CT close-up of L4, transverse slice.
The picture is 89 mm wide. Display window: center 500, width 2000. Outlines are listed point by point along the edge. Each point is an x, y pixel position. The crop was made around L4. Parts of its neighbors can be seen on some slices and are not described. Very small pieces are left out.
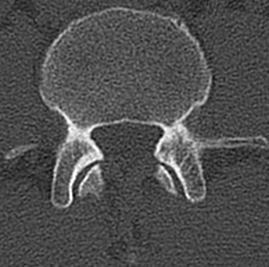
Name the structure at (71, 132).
The right pedicle of L4.
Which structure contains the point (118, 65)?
The vertebral body of L4.
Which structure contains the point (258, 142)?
The left transverse process of L4.
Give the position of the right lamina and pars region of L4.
Outline 63,140 93,140 94,143 72,148 58,162 53,172 54,147.